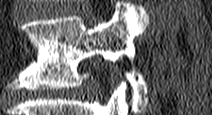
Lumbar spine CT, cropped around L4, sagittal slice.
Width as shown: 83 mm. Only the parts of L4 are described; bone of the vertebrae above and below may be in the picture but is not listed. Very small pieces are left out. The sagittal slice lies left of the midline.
- The slice cuts L4 through the vertebral body, the left pedicle, the left superior articular process, the left lamina and pars region and the left inferior articular process.